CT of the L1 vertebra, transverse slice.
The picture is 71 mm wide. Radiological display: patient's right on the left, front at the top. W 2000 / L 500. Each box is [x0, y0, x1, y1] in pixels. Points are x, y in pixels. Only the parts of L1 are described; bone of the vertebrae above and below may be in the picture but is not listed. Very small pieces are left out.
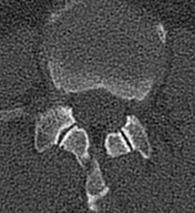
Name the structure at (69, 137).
The right inferior articular process of L1.
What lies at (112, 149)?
The left lamina of L1.
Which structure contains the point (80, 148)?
The right lamina of L1.
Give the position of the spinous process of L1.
Box [85, 161, 110, 212].